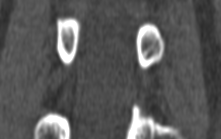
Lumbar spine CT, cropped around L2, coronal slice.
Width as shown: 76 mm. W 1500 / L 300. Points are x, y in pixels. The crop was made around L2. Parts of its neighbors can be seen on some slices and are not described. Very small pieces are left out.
Findings: Of L2, the slice shows both pedicles. On this slice the pedicles lie about 20 mm apart.
Right pedicle of L2: (67, 33).
Position of the left pedicle of L2: (150, 47).